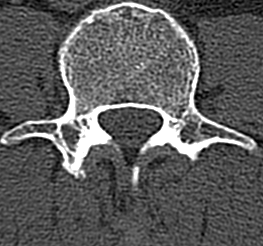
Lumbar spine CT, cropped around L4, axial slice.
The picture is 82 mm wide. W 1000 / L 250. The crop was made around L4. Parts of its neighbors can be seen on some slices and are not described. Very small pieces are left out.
- Of L4, the slice shows the vertebral body, both pedicles, both transverse processes, the right superior articular process and both laminae with the pars regions.
- On this slice the right pedicle is about 11 mm wide.